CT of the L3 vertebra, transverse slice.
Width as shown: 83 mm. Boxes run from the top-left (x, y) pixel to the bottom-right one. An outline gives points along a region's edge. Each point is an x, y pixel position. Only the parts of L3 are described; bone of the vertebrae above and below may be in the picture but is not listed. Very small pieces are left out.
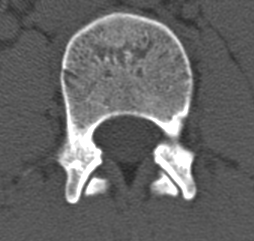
Of L3, the slice shows the vertebral body, both pedicles, both superior articular processes and both laminae with the pars regions. On this slice the right pedicle is about 9 mm wide and the left pedicle about 5 mm. On this slice the pedicles lie about 22 mm apart.
Vertebral body of L3: box (60, 12) to (194, 124).
Right pedicle of L3: box (65, 114) to (100, 139).
Position of the left pedicle of L3: outline 187,109 189,114 184,120 178,139 166,138 160,128 148,119 167,119.
Right superior articular process of L3: box (63, 145) to (102, 204).
Left superior articular process of L3: box (154, 146) to (197, 200).
The right lamina and pars region of L3 is at outline 67,137 93,138 97,146 88,146 76,152 64,163 63,167 58,155.
Position of the left lamina and pars region of L3: outline 166,138 178,139 185,148 193,152 194,157 189,153 167,146 161,146 154,151 157,144 163,142.